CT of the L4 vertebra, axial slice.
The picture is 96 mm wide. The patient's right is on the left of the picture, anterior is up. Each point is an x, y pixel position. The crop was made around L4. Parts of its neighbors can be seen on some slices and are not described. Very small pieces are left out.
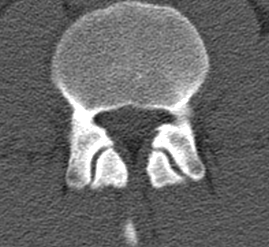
Parts of L4 on this slice: the vertebral body, both pedicles, both superior articular processes and the right lamina and pars region. On this slice the right pedicle is about 9 mm wide.
Position of the vertebral body of L4: (132, 53).
Position of the right pedicle of L4: (80, 118).
Left pedicle of L4: (182, 115).
Position of the right superior articular process of L4: (78, 175).
Position of the left superior articular process of L4: (177, 141).
Right lamina and pars region of L4: (73, 134).